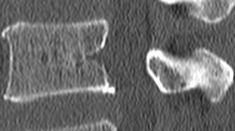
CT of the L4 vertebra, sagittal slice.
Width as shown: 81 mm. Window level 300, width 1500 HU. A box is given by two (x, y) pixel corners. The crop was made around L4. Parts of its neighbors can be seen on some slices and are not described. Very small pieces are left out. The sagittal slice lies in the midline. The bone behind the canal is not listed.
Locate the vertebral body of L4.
Box (0, 16)-(115, 104).
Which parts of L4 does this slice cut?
The vertebral body.
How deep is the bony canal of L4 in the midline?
The bony canal measures about 14 mm from front to back in the midline.